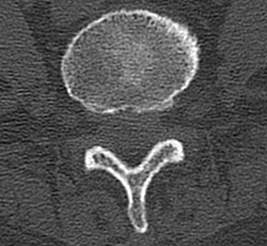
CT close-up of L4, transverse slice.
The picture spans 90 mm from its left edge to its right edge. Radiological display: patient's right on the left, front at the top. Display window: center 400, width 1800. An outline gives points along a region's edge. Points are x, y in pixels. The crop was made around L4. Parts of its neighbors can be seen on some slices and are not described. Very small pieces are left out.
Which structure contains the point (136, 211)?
The spinous process of L4.
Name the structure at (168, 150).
The left lamina of L4.
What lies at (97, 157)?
The right lamina of L4.
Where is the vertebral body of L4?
Outline 119,9 169,16 199,40 198,75 171,108 96,116 67,97 59,63 72,35.